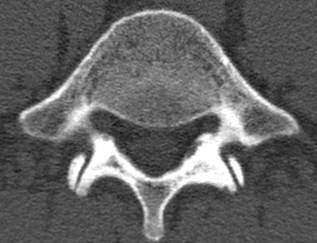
CT close-up of L5, transverse slice.
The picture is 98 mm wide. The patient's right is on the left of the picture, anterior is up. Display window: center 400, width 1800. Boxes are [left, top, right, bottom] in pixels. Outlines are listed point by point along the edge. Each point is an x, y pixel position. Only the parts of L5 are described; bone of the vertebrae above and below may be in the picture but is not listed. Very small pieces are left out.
Parts of L5 on this slice: the vertebral body, both pedicles, both transverse processes, both laminae with the pars regions, both inferior articular processes and the spinous process.
Position of the vertebral body of L5: box [63, 8, 253, 129].
Position of the right pedicle of L5: box [28, 84, 104, 133].
Left pedicle of L5: box [212, 86, 275, 133].
Right transverse process of L5: box [17, 107, 43, 137].
Position of the left transverse process of L5: box [270, 108, 302, 138].
Right lamina and pars region of L5: outline 101,129 114,137 119,149 142,174 155,175 155,194 136,197 126,183 116,177 95,180 94,161 88,155 90,146 83,138 50,142 36,137 42,133 99,133.
Position of the left lamina and pars region of L5: outline 211,129 213,133 272,133 278,139 252,150 242,145 223,148 222,159 217,164 223,190 190,186 175,198 155,195 155,174 174,165 186,152 196,133.
The right inferior articular process of L5 is at box [75, 157, 95, 198].
Left inferior articular process of L5: box [217, 160, 239, 193].
The spinous process of L5 is at box [137, 194, 173, 242].